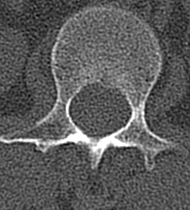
Lumbar spine CT, cropped around L1, transverse slice.
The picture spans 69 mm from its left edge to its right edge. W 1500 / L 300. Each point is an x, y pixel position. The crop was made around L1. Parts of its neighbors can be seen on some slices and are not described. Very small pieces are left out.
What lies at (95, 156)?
The spinous process of L1.
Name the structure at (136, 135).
The left lamina and pars region of L1.
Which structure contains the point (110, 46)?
The vertebral body of L1.
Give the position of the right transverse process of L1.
(29, 135).
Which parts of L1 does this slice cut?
The vertebral body, both pedicles, both transverse processes, the left superior articular process, both laminae with the pars regions and the spinous process.